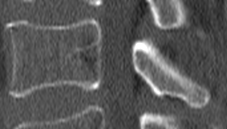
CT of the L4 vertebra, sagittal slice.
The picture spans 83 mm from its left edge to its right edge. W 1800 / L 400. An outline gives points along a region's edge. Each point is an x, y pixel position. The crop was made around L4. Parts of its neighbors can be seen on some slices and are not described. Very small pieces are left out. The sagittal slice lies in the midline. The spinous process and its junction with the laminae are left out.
- Of L4, the slice shows the vertebral body.
- The body is about 29 mm high at the front, 23 mm centrally and 26 mm at the back.
Position of the vertebral body of L4: outline (85, 18) (97, 18) (102, 26) (101, 65) (107, 79) (102, 89) (50, 86) (31, 97) (9, 97) (4, 89) (9, 74) (9, 38) (0, 26) (9, 21) (70, 24).